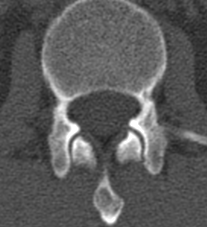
CT of the L1 vertebra, transverse slice.
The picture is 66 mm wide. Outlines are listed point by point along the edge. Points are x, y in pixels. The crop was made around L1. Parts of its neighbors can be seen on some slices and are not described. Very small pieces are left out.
The slice cuts L1 through both laminae, both inferior articular processes and the spinous process.
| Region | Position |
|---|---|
| right lamina of L1 | outline 83,140 87,140 93,148 96,161 93,168 74,164 |
| left lamina of L1 | outline 126,138 137,160 122,163 118,160 117,144 |
| right inferior articular process of L1 | outline 76,137 84,139 77,155 68,167 62,167 62,157 70,149 70,144 |
| left inferior articular process of L1 | outline 128,132 133,132 141,140 143,158 140,160 134,157 131,146 126,138 |
| spinous process of L1 | outline 106,175 112,188 125,201 117,223 112,226 102,222 98,212 92,206 92,195 100,179 |